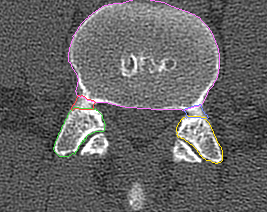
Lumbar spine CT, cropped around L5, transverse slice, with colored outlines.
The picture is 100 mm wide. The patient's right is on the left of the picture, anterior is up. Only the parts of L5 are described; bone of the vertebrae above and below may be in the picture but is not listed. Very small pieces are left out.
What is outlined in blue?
The left pedicle of L5.
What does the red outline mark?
The right pedicle of L5.
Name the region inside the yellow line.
The left superior articular process of L5.
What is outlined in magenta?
The vertebral body of L5.
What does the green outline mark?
The right superior articular process of L5.